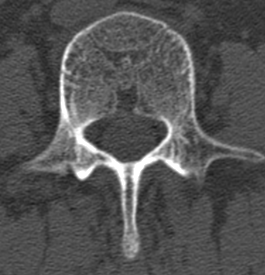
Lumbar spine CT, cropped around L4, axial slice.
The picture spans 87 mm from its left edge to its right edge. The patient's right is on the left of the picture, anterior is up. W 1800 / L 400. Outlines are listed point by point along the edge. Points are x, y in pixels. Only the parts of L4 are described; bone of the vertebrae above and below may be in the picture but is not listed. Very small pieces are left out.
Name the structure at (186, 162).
The left lamina and pars region of L4.
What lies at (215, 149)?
The left transverse process of L4.
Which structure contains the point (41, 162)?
The right transverse process of L4.
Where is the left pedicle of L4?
Outline 190,103 196,104 200,126 209,136 206,145 198,147 158,145 167,131 160,119.
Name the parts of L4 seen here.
The vertebral body, both pedicles, both transverse processes, both laminae with the pars regions and the spinous process.
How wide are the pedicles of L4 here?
Widths on this slice: right pedicle about 9 mm, left pedicle about 11 mm.